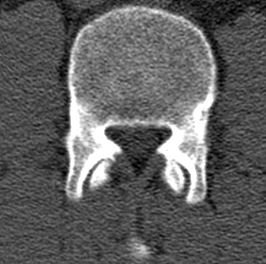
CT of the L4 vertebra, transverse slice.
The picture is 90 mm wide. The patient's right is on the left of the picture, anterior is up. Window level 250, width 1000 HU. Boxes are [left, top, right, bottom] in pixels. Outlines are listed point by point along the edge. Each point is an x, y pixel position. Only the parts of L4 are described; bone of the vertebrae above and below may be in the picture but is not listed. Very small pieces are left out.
Findings: The slice cuts L4 through the vertebral body, both pedicles, both superior articular processes and both laminae with the pars regions. Widths on this slice: right pedicle about 13 mm, left pedicle about 12 mm.
The vertebral body of L4 is at box [67, 5, 218, 128].
Position of the right pedicle of L4: box [68, 110, 109, 137].
Left pedicle of L4: box [168, 111, 208, 140].
Position of the right superior articular process of L4: box [63, 140, 112, 201].
Left superior articular process of L4: box [168, 142, 207, 204].
Position of the right lamina and pars region of L4: outline 68,134 92,137 106,136 119,144 122,153 115,158 115,161 110,160 112,144 107,140 104,140 79,150 69,161 64,148 64,137.
Position of the left lamina and pars region of L4: outline 168,139 206,140 209,144 208,156 205,158 197,149 188,145 173,142 168,147 169,159 166,159 157,154 156,148.